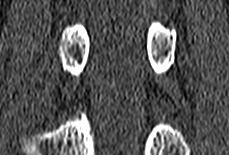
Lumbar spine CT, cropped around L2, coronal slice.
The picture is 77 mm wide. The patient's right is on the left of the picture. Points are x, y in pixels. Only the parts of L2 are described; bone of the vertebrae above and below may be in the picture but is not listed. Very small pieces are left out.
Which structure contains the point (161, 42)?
The left pedicle of L2.
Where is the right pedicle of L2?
(74, 46).
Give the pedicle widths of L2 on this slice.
On this slice the right pedicle is about 11 mm wide and the left pedicle about 10 mm.